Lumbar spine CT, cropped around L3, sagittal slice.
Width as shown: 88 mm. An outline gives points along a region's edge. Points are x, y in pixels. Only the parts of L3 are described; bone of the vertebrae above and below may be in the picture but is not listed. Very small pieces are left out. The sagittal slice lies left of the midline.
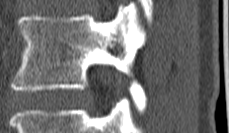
Parts of L3 on this slice: the vertebral body, the left pedicle, the left superior articular process, the left lamina and pars region and the left inferior articular process.
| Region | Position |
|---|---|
| vertebral body of L3 | outline (27, 15) (93, 15) (97, 22) (92, 39) (93, 65) (88, 72) (90, 85) (86, 90) (15, 93) (10, 89) (23, 47) (15, 22) |
| left pedicle of L3 | outline (97, 22) (111, 24) (112, 66) (93, 64) (92, 38) |
| left superior articular process of L3 | outline (129, 2) (136, 2) (146, 27) (148, 37) (145, 44) (138, 41) (122, 41) (114, 34) (111, 20) (116, 14) (118, 5) |
| left lamina and pars region of L3 | outline (110, 22) (115, 35) (121, 40) (144, 43) (142, 49) (137, 52) (133, 72) (135, 78) (145, 87) (147, 98) (142, 98) (140, 95) (130, 95) (127, 90) (129, 78) (112, 66) (113, 45) |
| left inferior articular process of L3 | outline (130, 95) (141, 95) (143, 98) (147, 98) (147, 109) (143, 116) (136, 113) |